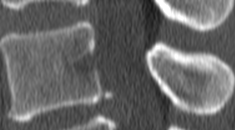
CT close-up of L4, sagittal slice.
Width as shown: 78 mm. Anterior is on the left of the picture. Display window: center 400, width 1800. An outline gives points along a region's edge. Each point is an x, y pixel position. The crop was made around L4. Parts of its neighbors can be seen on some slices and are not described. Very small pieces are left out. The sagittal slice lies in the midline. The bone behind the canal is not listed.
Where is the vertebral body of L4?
Outline 85,20 95,28 96,46 80,68 86,73 96,71 103,88 113,92 111,99 48,111 28,122 11,120 0,38 7,33 65,29.